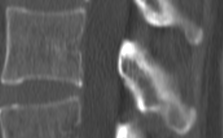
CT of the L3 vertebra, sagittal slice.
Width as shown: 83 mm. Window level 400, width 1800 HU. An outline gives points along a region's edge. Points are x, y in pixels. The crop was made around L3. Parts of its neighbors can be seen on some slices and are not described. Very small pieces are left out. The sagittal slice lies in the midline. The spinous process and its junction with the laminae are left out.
Parts of L3 on this slice: the vertebral body. The body is about 30 mm high at the front, 25 mm centrally and 31 mm at the back. Midline anteroposterior diameter of the bony canal: about 13 mm.
Vertebral body of L3: outline 8,4 37,12 71,10 79,4 87,7 88,23 81,41 83,88 61,80 27,80 19,86 0,82.